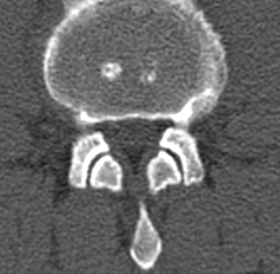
Lumbar spine CT, cropped around L3, transverse slice.
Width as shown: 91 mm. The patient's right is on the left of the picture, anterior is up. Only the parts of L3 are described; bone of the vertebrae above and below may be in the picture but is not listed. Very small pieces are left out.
The slice cuts L3 through both laminae, both inferior articular processes and the spinous process.